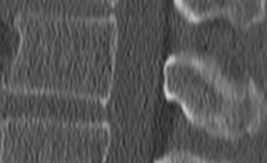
CT of the L2 vertebra, sagittal slice.
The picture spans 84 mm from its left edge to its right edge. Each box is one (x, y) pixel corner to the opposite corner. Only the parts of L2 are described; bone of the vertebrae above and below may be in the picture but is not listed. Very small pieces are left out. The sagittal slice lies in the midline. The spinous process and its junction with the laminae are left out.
The vertebral body of L2 is at box (0, 2) to (119, 109).
Parts of L2 on this slice: the vertebral body. Body height: about 26 mm anterior, 26 mm central, 32 mm posterior. The bony canal measures about 15 mm from front to back in the midline.